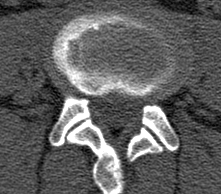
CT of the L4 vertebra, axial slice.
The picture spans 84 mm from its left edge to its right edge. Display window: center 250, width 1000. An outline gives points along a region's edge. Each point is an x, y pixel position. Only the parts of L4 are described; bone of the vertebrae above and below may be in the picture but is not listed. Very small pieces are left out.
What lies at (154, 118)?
The left superior articular process of L4.
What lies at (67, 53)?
The vertebral body of L4.
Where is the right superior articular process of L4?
Outline (74, 98) (89, 101) (90, 118) (81, 121) (69, 131) (67, 141) (63, 146) (52, 147) (48, 142) (48, 134) (57, 120) (63, 104).
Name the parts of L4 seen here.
The vertebral body and both superior articular processes.